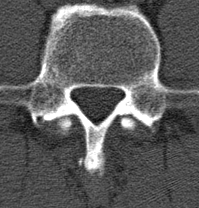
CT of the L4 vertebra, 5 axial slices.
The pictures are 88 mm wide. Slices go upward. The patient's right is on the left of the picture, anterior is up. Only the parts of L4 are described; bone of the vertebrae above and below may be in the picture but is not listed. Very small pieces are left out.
Image 1, axial, parts of L4: both inferior articular processes.
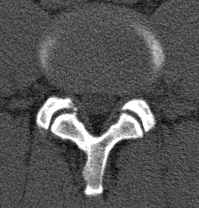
Image 2, axial, parts of L4: the vertebral body, both laminae, both inferior articular processes and the spinous process.
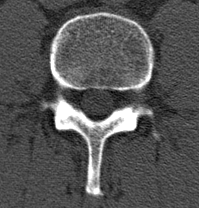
Image 3, axial, parts of L4: the vertebral body, the right pedicle, the right lamina and pars region, the left lamina and the spinous process.
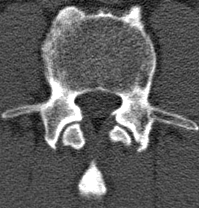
Image 4, axial, parts of L4: the vertebral body, both pedicles, both transverse processes, both superior articular processes and both laminae with the pars regions.
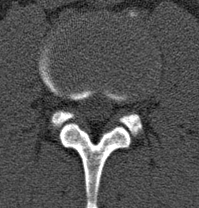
Image 5, axial, parts of L4: both superior articular processes.
On image 4 the right pedicle is about 11 mm wide and the left pedicle about 12 mm. On image 4 the pedicles lie about 21 mm apart. The bony canal measures about 13 mm from front to back in the midline. The vertebral body measures about 45 mm across at its waist and 35 mm from front to back.